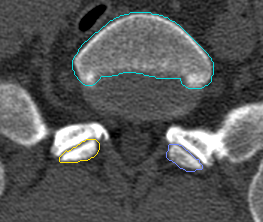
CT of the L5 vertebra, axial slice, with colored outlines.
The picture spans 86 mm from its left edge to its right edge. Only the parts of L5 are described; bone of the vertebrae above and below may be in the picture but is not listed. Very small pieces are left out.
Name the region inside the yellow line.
The right inferior articular process of L5.
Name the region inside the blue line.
The left inferior articular process of L5.
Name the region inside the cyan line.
The vertebral body of L5.